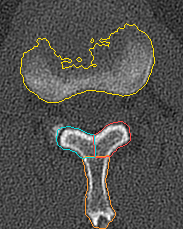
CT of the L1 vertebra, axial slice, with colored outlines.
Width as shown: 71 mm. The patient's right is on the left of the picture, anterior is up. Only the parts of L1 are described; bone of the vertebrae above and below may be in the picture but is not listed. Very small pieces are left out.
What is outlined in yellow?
The vertebral body of L1.
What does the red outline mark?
The left lamina of L1.
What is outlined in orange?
The spinous process of L1.
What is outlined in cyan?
The right lamina of L1.